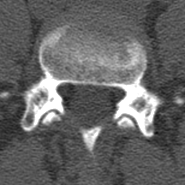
CT of the L4 vertebra, 7 axial slices.
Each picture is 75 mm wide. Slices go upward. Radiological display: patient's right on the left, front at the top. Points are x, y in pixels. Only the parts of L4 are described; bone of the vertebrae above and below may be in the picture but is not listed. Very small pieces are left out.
Image 1, axial, parts of L4: right inferior articular process of L4 at (51, 116); left inferior articular process of L4 at (125, 122).
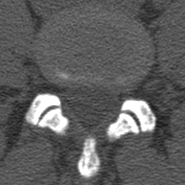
Image 2, axial, parts of L4: right lamina of L4 at (61, 127); left lamina of L4 at (115, 131); right inferior articular process of L4 at (48, 120); left inferior articular process of L4 at (127, 122); spinous process of L4 at (89, 164).
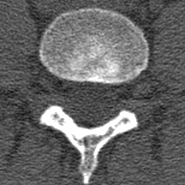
Image 3, axial, parts of L4: vertebral body of L4 at (98, 45); right lamina of L4 at (55, 116); left lamina of L4 at (126, 121); spinous process of L4 at (89, 154).
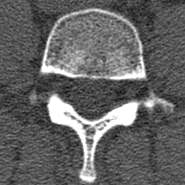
Image 4, axial, parts of L4: vertebral body of L4 at (96, 43); left transverse process of L4 at (156, 101); right lamina of L4 at (63, 113); left lamina and pars region of L4 at (126, 114); spinous process of L4 at (87, 174).
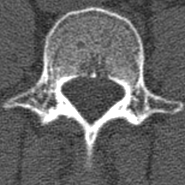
Image 5, axial, parts of L4: vertebral body of L4 at (91, 42); right pedicle of L4 at (48, 87); left pedicle of L4 at (136, 90); right transverse process of L4 at (26, 99); left transverse process of L4 at (158, 105); right lamina and pars region of L4 at (49, 110); left lamina and pars region of L4 at (136, 113); spinous process of L4 at (89, 143).
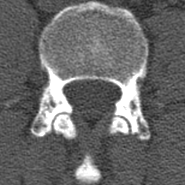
Image 6, axial, parts of L4: vertebral body of L4 at (88, 41); right pedicle of L4 at (53, 87); left pedicle of L4 at (130, 91); right transverse process of L4 at (14, 98); right superior articular process of L4 at (41, 125); left superior articular process of L4 at (139, 127).
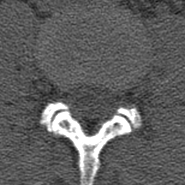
Image 7, axial, parts of L4: right superior articular process of L4 at (46, 118); left superior articular process of L4 at (135, 118).
On image 5 the right pedicle is about 10 mm wide and the left pedicle about 9 mm. The interpedicular distance on image 5 is about 25 mm. The bony canal measures about 18 mm from front to back in the midline. The body is about 42 mm wide and 29 mm deep at mid-height.